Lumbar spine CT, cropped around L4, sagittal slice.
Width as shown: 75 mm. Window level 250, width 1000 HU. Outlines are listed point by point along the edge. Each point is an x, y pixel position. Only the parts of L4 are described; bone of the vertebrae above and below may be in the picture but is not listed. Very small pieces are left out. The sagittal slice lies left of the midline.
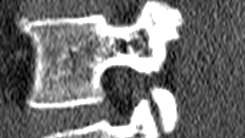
- Parts of L4 on this slice: the vertebral body, the left pedicle, the left superior articular process, the left lamina and pars region and the left inferior articular process.
Vertebral body of L4: outline 88,15 108,17 106,72 101,79 106,100 56,111 29,107 24,100 34,82 34,50 30,38 21,34 20,19.
Left pedicle of L4: outline 107,23 123,26 139,25 137,71 133,68 106,69 104,55 109,36 106,31.
The left superior articular process of L4 is at outline 147,0 166,2 181,13 184,23 180,42 168,46 141,38 139,26 133,24.
The left lamina and pars region of L4 appears in 2 pieces: outline 138,31 142,38 167,45 166,52 169,58 159,73 143,74 137,71; outline 152,89 170,90 174,97 153,98.
Left inferior articular process of L4: outline 155,97 174,97 176,112 179,114 177,130 168,134 164,132.